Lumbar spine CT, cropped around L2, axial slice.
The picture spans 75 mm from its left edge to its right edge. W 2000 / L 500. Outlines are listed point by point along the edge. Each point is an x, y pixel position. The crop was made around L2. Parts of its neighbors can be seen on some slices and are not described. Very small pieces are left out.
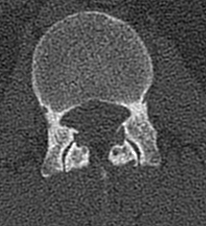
- The slice cuts L2 through the vertebral body, both pedicles and both superior articular processes.
Vertebral body of L2: outline 82,10 106,11 139,33 155,63 146,103 127,110 96,101 66,116 40,108 30,78 34,46 51,24.
Position of the right pedicle of L2: outline 45,112 65,115 61,122 48,123.
The left pedicle of L2 is at outline 140,103 147,103 148,118 130,116 128,108.
The right superior articular process of L2 is at outline 62,125 74,127 79,133 75,136 75,144 64,153 64,171 44,178 41,176 41,168 48,145 48,132.
Left superior articular process of L2: outline 128,117 143,119 156,130 162,159 160,167 153,168 139,164 140,156 136,146 126,139 123,129 119,128 121,122.